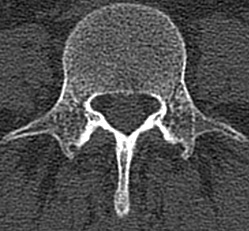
CT close-up of L4, transverse slice.
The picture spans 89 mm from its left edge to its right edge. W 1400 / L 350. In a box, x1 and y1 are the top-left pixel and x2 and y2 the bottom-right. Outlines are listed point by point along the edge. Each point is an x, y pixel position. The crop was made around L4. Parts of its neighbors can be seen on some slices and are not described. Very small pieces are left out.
Position of the vertebral body of L4: box x1=61 y1=2 x2=188 y2=98.
The right pedicle of L4 is at box x1=54 y1=86 x2=106 y2=121.
Position of the left pedicle of L4: box x1=148 y1=84 x2=197 y2=119.
Position of the right transverse process of L4: outline 54,106 57,110 57,120 52,135 29,136 13,142 1,142 4,134 30,123.
Left transverse process of L4: outline 197,109 207,116 243,132 248,143 236,142 215,132 198,135 194,120 194,113.
The right lamina and pars region of L4 is at box x1=51 y1=116 x2=126 y2=161.
The left lamina and pars region of L4 is at box x1=125 y1=117 x2=198 y2=160.
Spinous process of L4: box x1=113 y1=159 x2=131 y2=218.
Findings: The slice cuts L4 through the vertebral body, both pedicles, both transverse processes, both laminae with the pars regions and the spinous process. The interpedicular distance on this slice is about 24 mm.